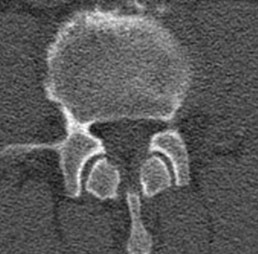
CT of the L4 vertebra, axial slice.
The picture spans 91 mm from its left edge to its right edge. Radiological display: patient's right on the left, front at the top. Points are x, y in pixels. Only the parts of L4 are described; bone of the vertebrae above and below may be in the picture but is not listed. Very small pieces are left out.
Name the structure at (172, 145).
The left superior articular process of L4.
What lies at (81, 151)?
The right superior articular process of L4.
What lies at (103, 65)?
The vertebral body of L4.
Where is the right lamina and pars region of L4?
(62, 144).
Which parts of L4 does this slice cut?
The vertebral body, both pedicles, the right transverse process, both superior articular processes and the right lamina and pars region.